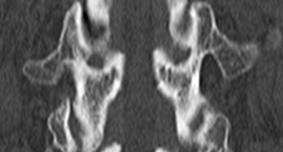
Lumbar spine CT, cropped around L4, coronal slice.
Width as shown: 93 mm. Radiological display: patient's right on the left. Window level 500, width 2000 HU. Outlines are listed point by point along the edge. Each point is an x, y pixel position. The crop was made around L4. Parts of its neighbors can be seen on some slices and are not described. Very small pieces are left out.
The left transverse process of L4 is at outline (276, 28) (281, 33) (279, 46) (267, 49) (254, 65) (243, 72) (225, 35) (238, 41) (259, 39) (262, 43) (269, 31).
The right superior articular process of L4 is at outline (76, 0) (83, 5) (86, 32) (98, 48) (90, 57) (67, 57) (58, 42) (63, 16).
The left superior articular process of L4 is at outline (194, 0) (210, 2) (215, 10) (220, 32) (211, 45) (204, 48) (182, 49) (173, 40) (184, 32) (190, 5).
The right lamina and pars region of L4 is at outline (59, 42) (60, 49) (68, 57) (90, 57) (90, 62) (97, 67) (102, 64) (106, 54) (114, 50) (122, 51) (127, 56) (124, 85) (111, 106) (108, 118) (100, 103) (75, 94) (68, 71) (56, 84) (44, 84) (42, 87) (29, 84) (22, 75) (21, 67) (25, 62) (44, 57) (55, 49).
The left lamina and pars region of L4 is at outline (221, 31) (243, 74) (227, 81) (222, 78) (215, 60) (208, 55) (203, 61) (201, 75) (201, 90) (206, 99) (193, 99) (183, 103) (173, 117) (169, 103) (156, 90) (151, 63) (152, 49) (163, 47) (176, 62) (180, 62) (187, 58) (188, 48) (210, 45).
The right inferior articular process of L4 is at outline (78, 92) (101, 103) (107, 114) (106, 132) (96, 151) (81, 150) (80, 128) (72, 104).
Left inferior articular process of L4: outline (192, 99) (206, 99) (206, 104) (193, 125) (193, 138) (185, 144) (176, 135) (174, 117) (179, 106).
Of L4, the slice shows the left transverse process, both superior articular processes, both laminae with the pars regions and both inferior articular processes.